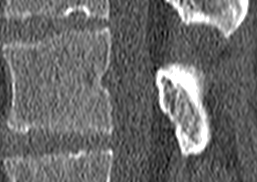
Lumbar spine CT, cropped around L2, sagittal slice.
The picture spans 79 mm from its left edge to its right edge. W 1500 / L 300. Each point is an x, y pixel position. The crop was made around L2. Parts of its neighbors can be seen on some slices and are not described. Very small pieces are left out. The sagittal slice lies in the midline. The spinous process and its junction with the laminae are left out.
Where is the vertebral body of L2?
(61, 84).
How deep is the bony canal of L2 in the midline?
Midline anteroposterior diameter of the bony canal: about 14 mm.